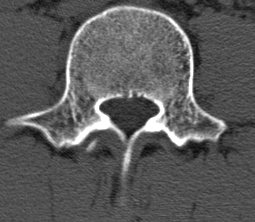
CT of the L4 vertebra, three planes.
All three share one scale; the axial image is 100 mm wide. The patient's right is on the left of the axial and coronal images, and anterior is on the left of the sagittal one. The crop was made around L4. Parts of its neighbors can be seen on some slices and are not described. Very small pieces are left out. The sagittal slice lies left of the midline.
Image 1, axial, parts of L4: the vertebral body, both pedicles, both transverse processes, the right superior articular process, both laminae with the pars regions and the spinous process.
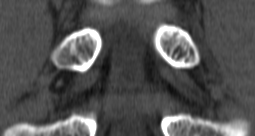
Image 2, coronal, parts of L4: both pedicles.
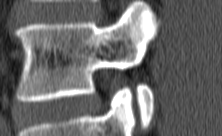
Image 3, sagittal, parts of L4: the vertebral body, the left pedicle, the left superior articular process, the left lamina and pars region and the left inferior articular process.
- On image 1 the right pedicle is about 15 mm wide and the left pedicle about 15 mm.
- On image 1 the pedicles lie about 22 mm apart.
- The bony canal measures about 14 mm from front to back in the midline.